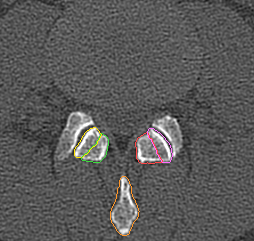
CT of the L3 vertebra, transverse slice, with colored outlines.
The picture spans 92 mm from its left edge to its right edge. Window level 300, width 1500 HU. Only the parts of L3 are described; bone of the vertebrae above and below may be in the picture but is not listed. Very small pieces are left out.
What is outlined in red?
The left lamina of L3.
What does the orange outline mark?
The spinous process of L3.
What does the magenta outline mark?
The left inferior articular process of L3.
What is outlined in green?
The right lamina of L3.
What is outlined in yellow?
The right inferior articular process of L3.